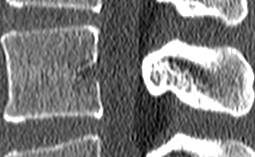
CT close-up of L3, sagittal slice.
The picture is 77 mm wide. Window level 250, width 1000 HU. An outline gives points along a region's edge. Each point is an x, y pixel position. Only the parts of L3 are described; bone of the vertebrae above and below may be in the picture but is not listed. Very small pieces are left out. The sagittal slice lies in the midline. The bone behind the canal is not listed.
Parts of L3 on this slice: the vertebral body. Body height: about 29 mm anterior, 27 mm central, 29 mm posterior. Midline anteroposterior diameter of the bony canal: about 14 mm.
Position of the vertebral body of L3: outline 84,23 100,31 96,74 103,117 59,116 7,124 2,117 7,102 2,34 10,28.